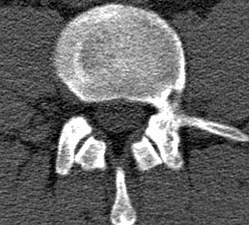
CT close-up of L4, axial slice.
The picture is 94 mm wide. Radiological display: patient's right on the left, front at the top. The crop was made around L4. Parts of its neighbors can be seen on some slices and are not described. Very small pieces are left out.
Parts of L4 on this slice: the vertebral body, the left pedicle, the left transverse process and both superior articular processes.